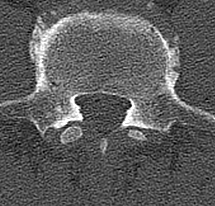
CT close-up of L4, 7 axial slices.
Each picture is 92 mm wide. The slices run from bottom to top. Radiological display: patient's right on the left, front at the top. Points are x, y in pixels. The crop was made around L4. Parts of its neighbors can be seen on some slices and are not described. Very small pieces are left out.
Image 1, axial, parts of L4: right inferior articular process of L4 at (71, 134); left inferior articular process of L4 at (134, 134).
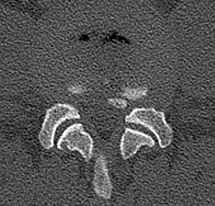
Image 2, axial, parts of L4: right lamina of L4 at (85, 147); left lamina of L4 at (128, 148); right inferior articular process of L4 at (68, 139); left inferior articular process of L4 at (142, 138); spinous process of L4 at (102, 183).
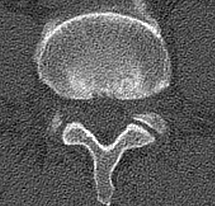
Image 3, axial, parts of L4: vertebral body of L4 at (113, 52); right lamina of L4 at (74, 133); left lamina of L4 at (129, 139); left inferior articular process of L4 at (142, 131); spinous process of L4 at (103, 169).
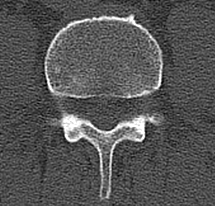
Image 4, axial, parts of L4: vertebral body of L4 at (110, 56); right pedicle of L4 at (62, 111); right lamina and pars region of L4 at (75, 128); left lamina of L4 at (134, 130); spinous process of L4 at (105, 165).
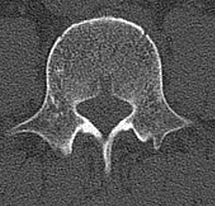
Image 5, axial, parts of L4: vertebral body of L4 at (107, 56); right pedicle of L4 at (51, 107); left pedicle of L4 at (157, 106); right transverse process of L4 at (34, 124); left transverse process of L4 at (174, 122); right superior articular process of L4 at (65, 147); right lamina and pars region of L4 at (55, 128); left lamina and pars region of L4 at (145, 126); spinous process of L4 at (106, 153).
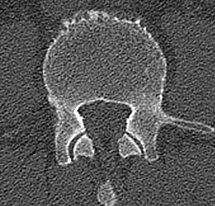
Image 6, axial, parts of L4: vertebral body of L4 at (97, 56); right pedicle of L4 at (59, 110); left pedicle of L4 at (156, 109); left transverse process of L4 at (190, 125); right superior articular process of L4 at (69, 128); left superior articular process of L4 at (143, 131); right lamina and pars region of L4 at (57, 120); left lamina and pars region of L4 at (156, 121).
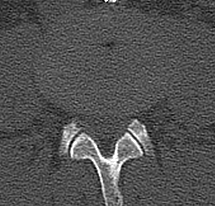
Image 7, axial, parts of L4: right superior articular process of L4 at (69, 131); left superior articular process of L4 at (139, 130).
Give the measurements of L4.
Summary: Widths on image 5: right pedicle about 14 mm, left pedicle about 16 mm. The interpedicular distance on image 5 is about 23 mm. The bony canal measures about 14 mm from front to back in the midline. The vertebral body measures about 50 mm across at its waist and 35 mm from front to back.